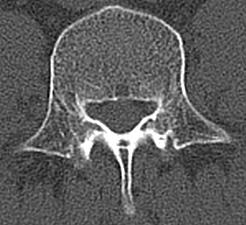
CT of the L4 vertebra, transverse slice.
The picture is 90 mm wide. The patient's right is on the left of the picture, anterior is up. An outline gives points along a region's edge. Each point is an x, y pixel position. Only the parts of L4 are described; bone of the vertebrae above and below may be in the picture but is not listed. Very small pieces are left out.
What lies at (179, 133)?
The left lamina and pars region of L4.
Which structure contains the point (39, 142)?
The right transverse process of L4.
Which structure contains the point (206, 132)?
The left transverse process of L4.
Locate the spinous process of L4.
Outline 129,151 134,152 132,168 134,215 127,215 123,211 120,171 113,156 113,153.
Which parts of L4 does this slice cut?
The vertebral body, both pedicles, both transverse processes, the right superior articular process, both laminae with the pars regions and the spinous process.